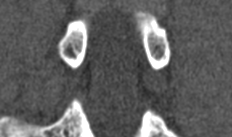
CT close-up of L3, coronal slice.
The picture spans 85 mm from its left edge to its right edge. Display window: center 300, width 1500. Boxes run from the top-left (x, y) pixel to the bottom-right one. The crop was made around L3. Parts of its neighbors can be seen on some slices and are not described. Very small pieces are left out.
Parts of L3 on this slice: the vertebral body and both pedicles. Widths on this slice: right pedicle about 11 mm, left pedicle about 10 mm. The interpedicular distance on this slice is about 22 mm.
The vertebral body of L3 is at box (131, 11) to (159, 37).
The right pedicle of L3 is at box (57, 19) to (89, 69).
The left pedicle of L3 is at box (142, 24) to (172, 71).